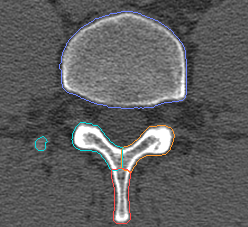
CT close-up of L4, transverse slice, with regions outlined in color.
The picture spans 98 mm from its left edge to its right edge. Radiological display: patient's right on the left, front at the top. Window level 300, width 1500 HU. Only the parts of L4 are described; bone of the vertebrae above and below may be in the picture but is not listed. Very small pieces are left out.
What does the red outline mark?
The spinous process of L4.
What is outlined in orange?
The left lamina of L4.
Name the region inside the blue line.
The vertebral body of L4.